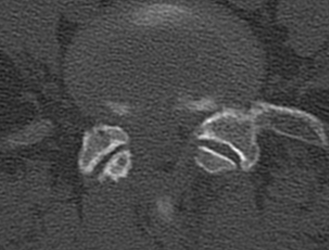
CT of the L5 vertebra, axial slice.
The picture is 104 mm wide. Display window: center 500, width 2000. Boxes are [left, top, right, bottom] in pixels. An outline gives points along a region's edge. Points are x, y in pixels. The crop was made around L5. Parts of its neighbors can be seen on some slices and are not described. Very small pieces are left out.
Parts of L5 on this slice: the vertebral body, the left pedicle, both transverse processes, both superior articular processes and the left lamina and pars region.
The vertebral body of L5 appears in 2 pieces: box [106, 99, 130, 115]; box [178, 93, 223, 112].
Position of the left pedicle of L5: box [211, 103, 252, 118].
Right transverse process of L5: box [8, 118, 53, 147].
Left transverse process of L5: box [249, 99, 328, 151].
Right superior articular process of L5: box [77, 125, 131, 175].
Position of the left superior articular process of L5: box [195, 118, 262, 171].
Left lamina and pars region of L5: outline 209,117 250,117 253,118 252,119 254,120 253,122 260,129 258,139 255,141 249,131 240,124 230,120 226,120 223,118 214,118 205,120.